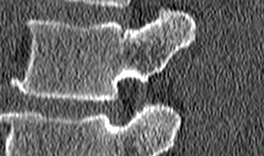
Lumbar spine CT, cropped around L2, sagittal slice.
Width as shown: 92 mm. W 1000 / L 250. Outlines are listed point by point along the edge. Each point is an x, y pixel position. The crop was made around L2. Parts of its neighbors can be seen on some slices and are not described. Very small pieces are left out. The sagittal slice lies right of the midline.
- Of L2, the slice shows the vertebral body, the right pedicle, the right superior articular process and the right lamina and pars region.
Vertebral body of L2: outline 28,19 72,24 115,20 127,27 119,59 118,100 95,103 29,98 12,89 10,80 27,59.
Right pedicle of L2: outline 142,27 144,42 141,81 120,80 119,58 126,35 129,29.
Position of the right superior articular process of L2: outline 160,8 184,9 194,15 199,25 195,43 174,54 154,41 145,26.
Right lamina and pars region of L2: outline 143,27 155,41 175,54 164,71 154,75 146,84 141,82.